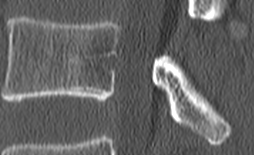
CT of the L4 vertebra, sagittal slice.
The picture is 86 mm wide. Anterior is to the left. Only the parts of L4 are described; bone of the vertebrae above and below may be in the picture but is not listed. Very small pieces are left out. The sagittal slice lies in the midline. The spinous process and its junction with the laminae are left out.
Findings: Parts of L4 on this slice: the vertebral body. The body is about 30 mm high at the front, 25 mm centrally and 29 mm at the back.